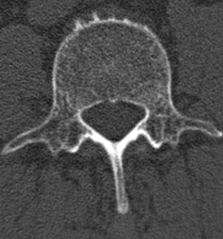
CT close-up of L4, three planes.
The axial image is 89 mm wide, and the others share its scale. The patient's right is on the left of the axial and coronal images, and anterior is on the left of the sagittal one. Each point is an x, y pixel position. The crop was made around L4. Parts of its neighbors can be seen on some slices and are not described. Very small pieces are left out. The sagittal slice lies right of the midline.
Image 1, axial, parts of L4: vertebral body of L4 at (106, 60); right pedicle of L4 at (64, 110); left pedicle of L4 at (162, 107); right transverse process of L4 at (38, 134); left transverse process of L4 at (186, 123); right lamina and pars region of L4 at (60, 138); left lamina and pars region of L4 at (165, 131); spinous process of L4 at (122, 205).
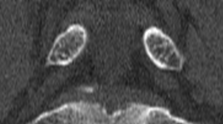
Image 2, coronal, parts of L4: vertebral body of L4 at (86, 88); right pedicle of L4 at (68, 45); left pedicle of L4 at (160, 48).
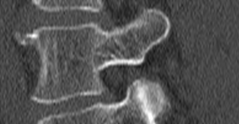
Image 3, sagittal, parts of L4: vertebral body of L4 at (68, 69); right pedicle of L4 at (110, 44); right superior articular process of L4 at (152, 25); right lamina and pars region of L4 at (136, 50); right inferior articular process of L4 at (164, 100).
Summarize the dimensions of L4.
Width of the left pedicle on image 1: about 12 mm. Midline anteroposterior diameter of the bony canal: about 14 mm.